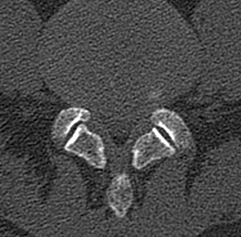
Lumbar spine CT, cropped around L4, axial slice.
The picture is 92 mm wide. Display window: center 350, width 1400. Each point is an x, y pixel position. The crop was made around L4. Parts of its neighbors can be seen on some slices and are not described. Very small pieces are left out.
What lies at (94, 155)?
The right lamina of L4.
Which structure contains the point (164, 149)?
The left inferior articular process of L4.
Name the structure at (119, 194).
The spinous process of L4.
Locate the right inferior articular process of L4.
(75, 144).
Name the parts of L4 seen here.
Both laminae, both inferior articular processes and the spinous process.